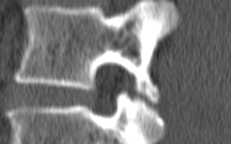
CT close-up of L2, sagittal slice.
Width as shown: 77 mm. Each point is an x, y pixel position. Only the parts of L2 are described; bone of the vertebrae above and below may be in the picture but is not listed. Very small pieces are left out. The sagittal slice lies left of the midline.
{"vertebral body of L2": "(60, 50)", "left pedicle of L2": "(110, 44)", "left superior articular process of L2": "(148, 20)", "left lamina and pars region of L2": "(138, 55)", "left inferior articular process of L2": "(151, 103)"}
Of L2, the slice shows the vertebral body, the left pedicle, the left superior articular process, the left lamina and pars region and the left inferior articular process.